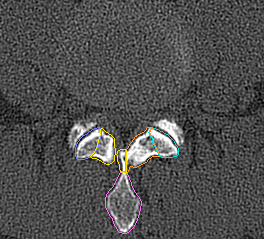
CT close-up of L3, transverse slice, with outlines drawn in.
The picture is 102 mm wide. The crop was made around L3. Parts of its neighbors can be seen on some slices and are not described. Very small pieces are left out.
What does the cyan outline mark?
The left inferior articular process of L3.
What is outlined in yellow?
The right lamina of L3.
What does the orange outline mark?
The left lamina of L3.
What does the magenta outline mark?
The spinous process of L3.
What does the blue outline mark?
The right inferior articular process of L3.